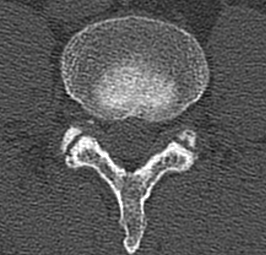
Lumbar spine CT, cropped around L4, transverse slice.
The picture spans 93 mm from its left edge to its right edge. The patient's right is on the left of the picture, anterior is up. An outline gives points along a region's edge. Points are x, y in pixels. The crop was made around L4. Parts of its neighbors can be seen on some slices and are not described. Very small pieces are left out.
Vertebral body of L4: outline 133,12 178,22 205,48 212,71 207,92 178,119 99,121 64,94 59,60 65,43 89,21.
Position of the right lamina of L4: outline 87,136 94,137 121,166 132,170 132,188 112,192 92,169 75,168 81,161.
Position of the left lamina of L4: outline 169,141 179,141 198,158 188,171 168,174 151,190 133,188 132,170 144,164.
The right inferior articular process of L4 is at outline 81,136 87,136 87,142 83,147 81,162 75,168 69,167 66,164 66,156 75,141.
Position of the spinous process of L4: outline 132,187 152,189 145,203 148,224 144,238 140,249 129,254 123,247 124,233 118,224 119,209 113,191.
The slice cuts L4 through the vertebral body, both laminae, the right inferior articular process and the spinous process.